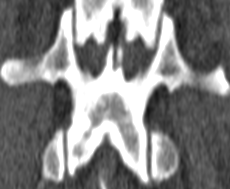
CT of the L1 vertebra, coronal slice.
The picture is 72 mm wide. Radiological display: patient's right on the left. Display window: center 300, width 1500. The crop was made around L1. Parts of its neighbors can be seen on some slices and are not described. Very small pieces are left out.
The slice cuts L1 through both transverse processes, both superior articular processes, both laminae with the pars regions and both inferior articular processes.